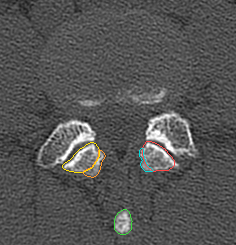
CT of the L4 vertebra, axial slice, with regions outlined in color.
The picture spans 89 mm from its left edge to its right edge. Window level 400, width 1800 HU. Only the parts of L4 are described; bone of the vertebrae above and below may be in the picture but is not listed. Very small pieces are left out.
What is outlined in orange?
The right lamina of L4.
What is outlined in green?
The spinous process of L4.
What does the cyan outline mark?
The left lamina of L4.
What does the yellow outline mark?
The right inferior articular process of L4.
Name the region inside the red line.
The left inferior articular process of L4.